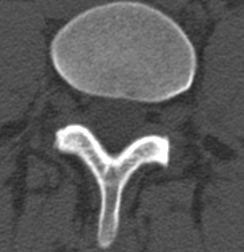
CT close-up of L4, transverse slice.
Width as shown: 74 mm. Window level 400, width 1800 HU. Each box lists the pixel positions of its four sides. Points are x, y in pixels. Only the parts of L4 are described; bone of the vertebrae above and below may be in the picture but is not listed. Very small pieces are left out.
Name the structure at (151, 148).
The left lamina of L4.
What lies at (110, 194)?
The spinous process of L4.
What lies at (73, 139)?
The right lamina of L4.
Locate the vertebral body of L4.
Box left=49, top=1, right=197, bottom=103.
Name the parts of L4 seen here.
The vertebral body, both laminae and the spinous process.